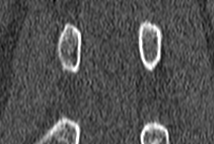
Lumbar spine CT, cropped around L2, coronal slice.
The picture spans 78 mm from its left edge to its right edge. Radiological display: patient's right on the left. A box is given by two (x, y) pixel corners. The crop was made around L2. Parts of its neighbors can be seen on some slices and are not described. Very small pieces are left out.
Of L2, the slice shows the vertebral body and both pedicles. On this slice the right pedicle is about 10 mm wide and the left pedicle about 9 mm.
Position of the vertebral body of L2: box (138, 21)-(163, 40).
Right pedicle of L2: box (56, 24)-(82, 73).
Position of the left pedicle of L2: box (138, 27)-(162, 72).